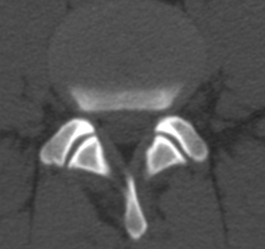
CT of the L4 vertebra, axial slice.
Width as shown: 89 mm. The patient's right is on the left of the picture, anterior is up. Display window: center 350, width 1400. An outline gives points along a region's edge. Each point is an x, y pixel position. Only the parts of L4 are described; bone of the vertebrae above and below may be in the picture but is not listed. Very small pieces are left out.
{"right lamina of L4": "outline 101,140 105,159 112,167 106,177 81,169 94,160", "left lamina of L4": "outline 153,141 167,157 177,164 148,177 145,153", "right inferior articular process of L4": "outline 95,134 100,138 100,144 94,161 81,169 68,169 66,166 77,145 86,137", "left inferior articular process of L4": "outline 158,133 165,134 177,146 186,157 186,165 172,161 156,147 154,138", "spinous process of L4": "outline 127,184 135,186 140,196 148,228 146,234 137,240 130,238 124,227 125,201 123,197 125,196 123,194"}
Of L4, the slice shows both laminae, both inferior articular processes and the spinous process.